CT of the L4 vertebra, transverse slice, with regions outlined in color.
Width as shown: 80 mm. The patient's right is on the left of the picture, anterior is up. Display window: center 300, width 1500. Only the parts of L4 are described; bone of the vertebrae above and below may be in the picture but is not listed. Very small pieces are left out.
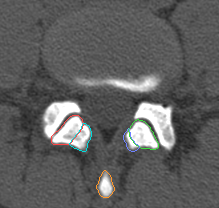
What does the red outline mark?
The right inferior articular process of L4.
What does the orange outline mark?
The spinous process of L4.
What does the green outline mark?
The left inferior articular process of L4.
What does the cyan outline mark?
The right lamina of L4.
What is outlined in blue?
The left lamina of L4.